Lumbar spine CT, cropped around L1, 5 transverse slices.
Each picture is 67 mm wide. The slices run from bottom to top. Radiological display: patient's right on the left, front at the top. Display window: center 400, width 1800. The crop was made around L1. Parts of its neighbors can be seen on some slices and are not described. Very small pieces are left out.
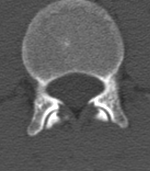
Image 1, axial, parts of L1: both inferior articular processes.
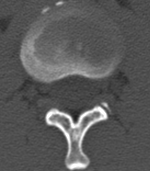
Image 2, axial, parts of L1: the vertebral body, both laminae and the spinous process.
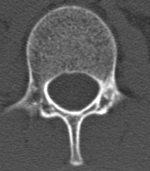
Image 3, axial, parts of L1: the vertebral body, both pedicles, the right transverse process, both laminae with the pars regions and the spinous process.
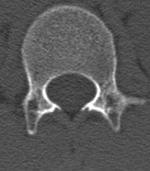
Image 4, axial, parts of L1: the vertebral body, both pedicles, the left transverse process, both superior articular processes and both laminae with the pars regions.
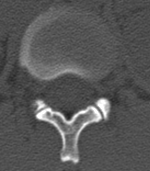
Image 5, axial, parts of L1: both superior articular processes.
Widths on image 4: right pedicle about 9 mm, left pedicle about 11 mm. On image 4 the pedicles lie about 21 mm apart. The bony canal measures about 16 mm from front to back in the midline. The vertebral body measures about 40 mm across at its waist and 30 mm from front to back.